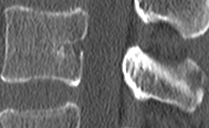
CT close-up of L3, sagittal slice.
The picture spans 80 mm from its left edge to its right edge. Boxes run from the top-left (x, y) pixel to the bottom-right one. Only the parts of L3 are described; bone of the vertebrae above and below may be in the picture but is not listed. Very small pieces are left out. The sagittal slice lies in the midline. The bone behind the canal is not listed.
Position of the vertebral body of L3: box (0, 4) to (89, 88).
- Of L3, the slice shows the vertebral body.
- Body height: about 30 mm anterior, 27 mm central, 31 mm posterior.